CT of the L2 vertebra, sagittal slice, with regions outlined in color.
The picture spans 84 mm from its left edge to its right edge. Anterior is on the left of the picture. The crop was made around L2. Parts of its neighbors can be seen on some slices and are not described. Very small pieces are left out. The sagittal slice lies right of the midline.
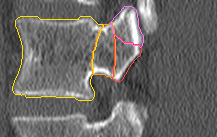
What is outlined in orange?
The right pedicle of L2.
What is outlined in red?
The right lamina and pars region of L2.
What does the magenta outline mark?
The right superior articular process of L2.
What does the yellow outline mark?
The vertebral body of L2.